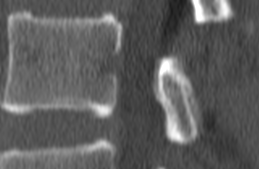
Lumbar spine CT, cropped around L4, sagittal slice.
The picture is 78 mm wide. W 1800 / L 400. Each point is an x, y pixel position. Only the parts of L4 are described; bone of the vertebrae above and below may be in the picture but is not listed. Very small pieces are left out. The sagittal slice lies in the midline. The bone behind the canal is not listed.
The slice cuts L4 through the vertebral body. The body is about 32 mm high at the front, 28 mm centrally and 32 mm at the back. The bony canal measures about 11 mm from front to back in the midline.
Vertebral body of L4: (52, 63).